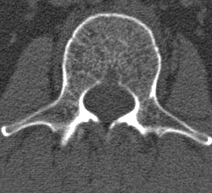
CT of the L2 vertebra, three planes.
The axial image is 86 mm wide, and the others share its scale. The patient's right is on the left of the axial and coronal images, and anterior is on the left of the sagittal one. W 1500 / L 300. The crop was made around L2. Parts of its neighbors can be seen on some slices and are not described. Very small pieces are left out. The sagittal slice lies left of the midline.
Image 1, axial, parts of L2: the vertebral body, both pedicles, both transverse processes, the right superior articular process and both laminae with the pars regions.
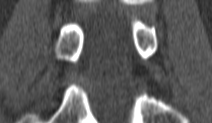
Image 2, coronal, parts of L2: both pedicles.
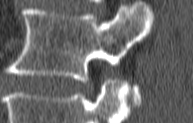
Image 3, sagittal, parts of L2: the vertebral body, the left pedicle, the left superior articular process, the left lamina and pars region and the left inferior articular process.
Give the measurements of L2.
Summary: Widths on image 1: right pedicle about 10 mm, left pedicle about 9 mm. On image 1 the pedicles lie about 20 mm apart.